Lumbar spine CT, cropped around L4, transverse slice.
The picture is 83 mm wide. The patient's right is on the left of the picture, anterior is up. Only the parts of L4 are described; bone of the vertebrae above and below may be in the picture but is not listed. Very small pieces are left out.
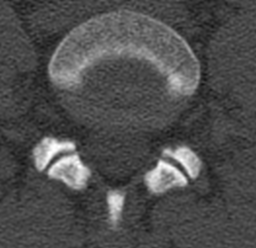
Of L4, the slice shows the vertebral body, both laminae, both inferior articular processes and the spinous process.